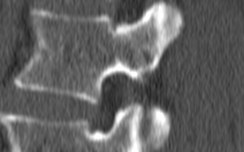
CT close-up of L1, sagittal slice.
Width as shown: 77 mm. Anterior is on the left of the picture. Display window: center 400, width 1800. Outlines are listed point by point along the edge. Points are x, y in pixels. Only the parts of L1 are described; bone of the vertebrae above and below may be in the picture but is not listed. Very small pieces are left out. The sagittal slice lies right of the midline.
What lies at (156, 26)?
The right superior articular process of L1.
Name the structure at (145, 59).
The right lamina and pars region of L1.
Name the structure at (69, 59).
The vertebral body of L1.
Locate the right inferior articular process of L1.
Outline (152, 106) (165, 109) (171, 119) (168, 138) (159, 149) (147, 139) (147, 111).